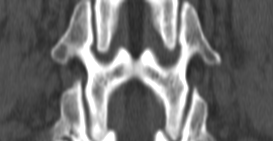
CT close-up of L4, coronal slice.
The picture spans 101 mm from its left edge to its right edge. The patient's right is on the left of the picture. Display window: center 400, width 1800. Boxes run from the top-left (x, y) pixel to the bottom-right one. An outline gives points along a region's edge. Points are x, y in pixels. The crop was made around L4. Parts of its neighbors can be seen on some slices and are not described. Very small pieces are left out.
The right superior articular process of L4 is at box (65, 0) to (94, 48).
The left superior articular process of L4 is at box (178, 0) to (203, 48).
The right lamina and pars region of L4 is at outline 65,32 74,45 78,48 92,48 95,55 104,62 108,62 116,49 122,46 128,48 136,59 136,78 117,89 112,96 109,110 101,93 86,82 84,66 77,57 72,58 66,65 55,64 50,59 51,47.
Position of the left lamina and pars region of L4: outline 203,31 211,46 219,53 221,63 209,67 198,54 196,54 188,66 189,88 173,97 163,112 154,94 136,78 136,59 144,48 152,48 164,66 170,66 176,60 180,48 194,46.
Right inferior articular process of L4: box (84, 82) to (108, 138).
The left inferior articular process of L4 is at box (164, 88) to (189, 140).
Findings: Parts of L4 on this slice: both superior articular processes, both laminae with the pars regions and both inferior articular processes.